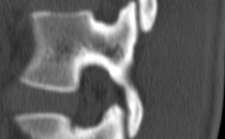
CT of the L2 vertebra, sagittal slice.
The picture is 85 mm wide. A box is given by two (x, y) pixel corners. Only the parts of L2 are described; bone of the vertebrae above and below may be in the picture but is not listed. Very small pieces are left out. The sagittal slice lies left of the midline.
Parts of L2 on this slice: the vertebral body, the left pedicle, the left superior articular process, the left lamina and pars region and the left inferior articular process.
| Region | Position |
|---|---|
| vertebral body of L2 | box (18, 8)-(96, 92) |
| left pedicle of L2 | box (85, 20)-(110, 69) |
| left superior articular process of L2 | box (115, 2)-(138, 39) |
| left lamina and pars region of L2 | box (106, 22)-(144, 113) |
| left inferior articular process of L2 | box (126, 103)-(143, 138) |